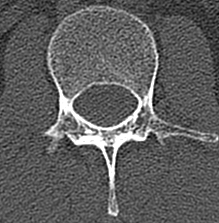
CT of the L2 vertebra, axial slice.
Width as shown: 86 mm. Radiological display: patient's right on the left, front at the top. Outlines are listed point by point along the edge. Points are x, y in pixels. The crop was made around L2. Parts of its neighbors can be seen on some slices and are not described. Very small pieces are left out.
The vertebral body of L2 is at outline (93, 5) (124, 9) (149, 25) (160, 56) (154, 95) (135, 97) (113, 86) (97, 86) (74, 102) (59, 102) (46, 64) (50, 36) (64, 15).
The right pedicle of L2 is at outline (60, 101) (64, 103) (74, 102) (75, 110) (83, 118) (57, 120).
Position of the left pedicle of L2: outline (151, 94) (154, 95) (153, 104) (157, 115) (133, 114) (138, 104) (136, 96).
Left transverse process of L2: outline (173, 124) (216, 133) (218, 135) (218, 142) (209, 145) (190, 138) (176, 136).
Right lamina and pars region of L2: outline (71, 118) (84, 118) (95, 124) (109, 126) (109, 149) (101, 151) (92, 145) (75, 146) (64, 139) (53, 153) (48, 153) (46, 148) (50, 142) (46, 137) (47, 128) (56, 120).
Left lamina and pars region of L2: outline (132, 113) (157, 115) (171, 121) (176, 136) (160, 144) (156, 137) (151, 134) (143, 143) (128, 142) (119, 150) (109, 149) (109, 126) (117, 124).
Spinous process of L2: outline (106, 149) (118, 150) (115, 192) (119, 204) (119, 214) (116, 217) (107, 214) (108, 174) (101, 151).
Findings: The slice cuts L2 through the vertebral body, both pedicles, the left transverse process, both laminae with the pars regions and the spinous process. On this slice the right pedicle is about 6 mm wide and the left pedicle about 6 mm. The interpedicular distance on this slice is about 24 mm.